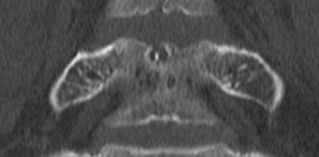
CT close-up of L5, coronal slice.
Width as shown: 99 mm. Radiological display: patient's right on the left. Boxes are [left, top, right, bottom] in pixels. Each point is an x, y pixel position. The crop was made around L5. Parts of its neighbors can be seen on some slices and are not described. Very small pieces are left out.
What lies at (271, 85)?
The left transverse process of L5.
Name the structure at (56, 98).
The right transverse process of L5.
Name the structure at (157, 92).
The vertebral body of L5.
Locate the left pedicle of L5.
Box [215, 45, 270, 105].
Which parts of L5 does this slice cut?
The vertebral body, both pedicles and both transverse processes.